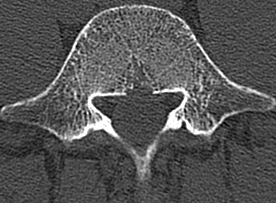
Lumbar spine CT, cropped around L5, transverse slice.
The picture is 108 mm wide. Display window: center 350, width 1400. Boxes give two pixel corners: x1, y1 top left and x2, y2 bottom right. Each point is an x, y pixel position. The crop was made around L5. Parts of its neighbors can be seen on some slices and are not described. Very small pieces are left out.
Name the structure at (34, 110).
The right transverse process of L5.
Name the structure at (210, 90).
The left pedicle of L5.
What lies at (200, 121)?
The left lamina and pars region of L5.
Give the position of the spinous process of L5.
Box x1=133 y1=160 x2=152 y2=189.